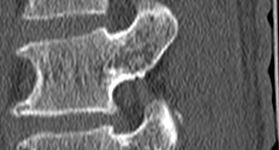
CT of the L2 vertebra, sagittal slice.
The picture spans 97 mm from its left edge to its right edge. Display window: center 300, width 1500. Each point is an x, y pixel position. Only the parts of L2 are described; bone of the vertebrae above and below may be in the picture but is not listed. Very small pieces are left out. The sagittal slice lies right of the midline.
- Parts of L2 on this slice: the vertebral body, the right pedicle, the right superior articular process and the right lamina and pars region.
Position of the vertebral body of L2: (73, 75).
Right pedicle of L2: (119, 43).
Position of the right superior articular process of L2: (152, 19).
Position of the right lamina and pars region of L2: (145, 55).